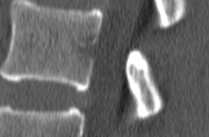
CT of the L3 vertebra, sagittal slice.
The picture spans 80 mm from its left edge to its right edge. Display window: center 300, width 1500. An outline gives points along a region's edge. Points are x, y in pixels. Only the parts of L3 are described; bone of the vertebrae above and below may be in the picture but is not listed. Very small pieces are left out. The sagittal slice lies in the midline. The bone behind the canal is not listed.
Position of the vertebral body of L3: outline 16,0 56,10 104,11 88,91 0,78 10,45 10,5.
- Parts of L3 on this slice: the vertebral body.
- The body is about 32 mm high at the front, 28 mm centrally and 32 mm at the back.
- The bony canal measures about 13 mm from front to back in the midline.